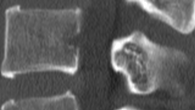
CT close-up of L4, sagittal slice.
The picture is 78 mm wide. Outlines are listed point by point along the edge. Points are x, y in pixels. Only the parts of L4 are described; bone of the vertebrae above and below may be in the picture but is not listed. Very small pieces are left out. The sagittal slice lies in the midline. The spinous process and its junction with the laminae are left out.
Findings: The slice cuts L4 through the vertebral body. Body height: about 30 mm anterior, 25 mm central, 27 mm posterior. The bony canal measures about 13 mm from front to back in the midline.
Vertebral body of L4: outline (11, 5) (30, 10) (68, 7) (83, 10) (82, 31) (76, 39) (81, 62) (75, 76) (29, 72) (13, 80) (2, 77) (5, 9).